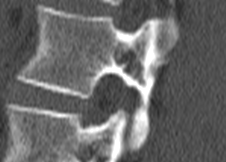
CT of the L2 vertebra, sagittal slice.
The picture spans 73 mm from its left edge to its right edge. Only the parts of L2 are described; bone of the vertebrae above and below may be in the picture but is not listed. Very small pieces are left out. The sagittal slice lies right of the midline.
- Of L2, the slice shows the vertebral body, the right pedicle, the right superior articular process, the right lamina and pars region and the right inferior articular process.